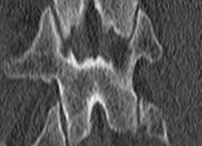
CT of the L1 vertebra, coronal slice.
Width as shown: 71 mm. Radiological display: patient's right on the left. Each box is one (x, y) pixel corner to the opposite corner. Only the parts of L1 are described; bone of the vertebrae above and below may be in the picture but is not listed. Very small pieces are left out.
Parts of L1 on this slice: the right transverse process, both superior articular processes, both laminae with the pars regions and both inferior articular processes.
Position of the right transverse process of L1: box (3, 47) to (31, 79).
The right superior articular process of L1 is at box (34, 6) to (63, 58).
Left superior articular process of L1: box (129, 7) to (159, 55).
Right lamina and pars region of L1: box (25, 41) to (98, 138).
The left lamina and pars region of L1 is at box (98, 41) to (164, 133).
The right inferior articular process of L1 is at box (61, 106) to (83, 145).
Left inferior articular process of L1: box (124, 101) to (146, 134).